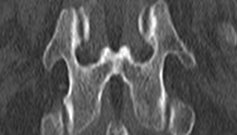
CT close-up of L4, coronal slice.
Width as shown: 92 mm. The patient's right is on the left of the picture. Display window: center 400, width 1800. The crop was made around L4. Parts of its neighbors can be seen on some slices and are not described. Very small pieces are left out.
The slice cuts L4 through the left transverse process, both superior articular processes, both laminae with the pars regions and both inferior articular processes.